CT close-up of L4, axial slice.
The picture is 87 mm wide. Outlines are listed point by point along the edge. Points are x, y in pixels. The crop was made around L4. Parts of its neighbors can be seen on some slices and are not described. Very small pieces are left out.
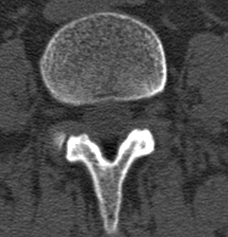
- Parts of L4 on this slice: the vertebral body, both laminae and the spinous process.
The vertebral body of L4 is at outline (99, 9) (129, 13) (154, 29) (169, 65) (162, 92) (140, 102) (79, 107) (50, 97) (38, 69) (48, 41) (63, 24).
Right lamina of L4: outline (84, 133) (99, 145) (103, 155) (111, 161) (111, 179) (93, 182) (81, 163) (70, 163) (65, 159) (67, 138).
Left lamina of L4: outline (134, 128) (148, 128) (152, 132) (155, 139) (155, 152) (138, 159) (131, 167) (124, 181) (111, 179) (111, 161) (114, 159) (122, 140).
Spinous process of L4: outline (105, 179) (123, 181) (119, 232) (114, 236) (109, 236) (103, 230) (98, 202) (94, 195) (93, 182).